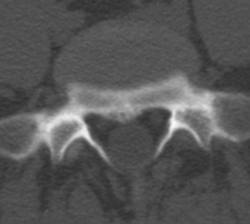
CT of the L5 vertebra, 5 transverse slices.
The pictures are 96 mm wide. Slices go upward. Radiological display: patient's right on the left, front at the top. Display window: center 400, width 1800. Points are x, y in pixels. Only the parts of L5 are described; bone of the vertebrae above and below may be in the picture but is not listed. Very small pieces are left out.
Image 1, axial, parts of L5: right inferior articular process of L5 at (76, 149).
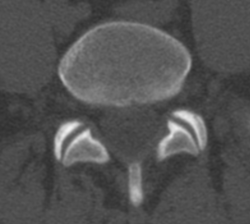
Image 2, axial, parts of L5: vertebral body of L5 at (121, 63); right lamina of L5 at (97, 154); left lamina of L5 at (166, 148); right inferior articular process of L5 at (77, 149); left inferior articular process of L5 at (181, 137); spinous process of L5 at (135, 190).
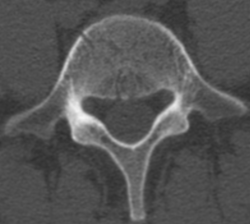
Image 3, axial, parts of L5: vertebral body of L5 at (122, 57); right pedicle of L5 at (57, 99); left pedicle of L5 at (196, 92); right transverse process of L5 at (32, 119); left transverse process of L5 at (220, 104); right lamina and pars region of L5 at (85, 128); left lamina and pars region of L5 at (173, 120); spinous process of L5 at (135, 172).
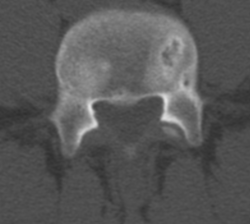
Image 4, axial, parts of L5: vertebral body of L5 at (121, 55); right pedicle of L5 at (66, 103); left pedicle of L5 at (189, 96); right superior articular process of L5 at (71, 131); left superior articular process of L5 at (190, 124); right lamina and pars region of L5 at (57, 117); left lamina and pars region of L5 at (198, 109).
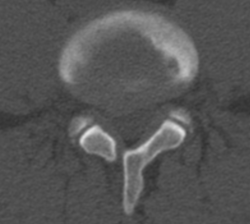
Image 5, axial, parts of L5: right superior articular process of L5 at (78, 123); left superior articular process of L5 at (182, 114).
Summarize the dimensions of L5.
Summary: Midline anteroposterior diameter of the bony canal: about 16 mm. The vertebral body measures about 56 mm across at its waist and 33 mm from front to back.